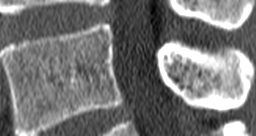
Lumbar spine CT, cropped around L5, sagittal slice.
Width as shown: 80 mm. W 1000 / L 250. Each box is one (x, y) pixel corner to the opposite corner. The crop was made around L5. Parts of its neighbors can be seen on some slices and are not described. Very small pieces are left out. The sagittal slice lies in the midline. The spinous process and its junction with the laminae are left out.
Findings: The slice cuts L5 through the vertebral body.
The vertebral body of L5 is at box (0, 24) to (122, 134).